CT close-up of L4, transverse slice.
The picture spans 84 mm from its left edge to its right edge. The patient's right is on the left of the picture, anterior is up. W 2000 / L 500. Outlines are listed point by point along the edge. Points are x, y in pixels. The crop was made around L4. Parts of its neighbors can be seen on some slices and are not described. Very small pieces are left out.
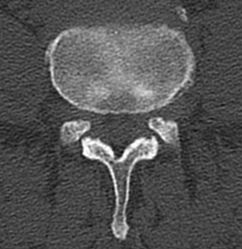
Vertebral body of L4: outline (119, 19) (180, 26) (196, 56) (195, 83) (169, 107) (146, 116) (77, 112) (49, 87) (45, 46) (66, 26).
The right lamina of L4 is at outline (85, 136) (99, 138) (109, 144) (120, 155) (120, 167) (107, 168) (98, 161) (84, 158) (81, 155) (80, 142).
Left lamina of L4: outline (141, 137) (152, 137) (158, 143) (160, 147) (157, 156) (153, 160) (142, 161) (135, 167) (120, 167) (120, 154) (132, 141).
Spinous process of L4: outline (125, 166) (134, 169) (127, 208) (127, 221) (131, 228) (126, 240) (121, 241) (115, 239) (111, 231) (115, 198) (108, 168).
- Parts of L4 on this slice: the vertebral body, both laminae and the spinous process.